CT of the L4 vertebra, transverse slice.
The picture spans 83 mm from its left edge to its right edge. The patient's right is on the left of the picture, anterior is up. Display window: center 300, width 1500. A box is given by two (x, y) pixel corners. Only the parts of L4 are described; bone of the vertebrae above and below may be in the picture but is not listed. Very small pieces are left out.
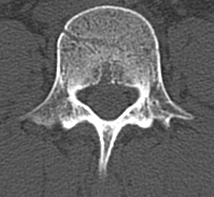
{"vertebral body of L4": "box (56, 5)-(162, 88)", "right pedicle of L4": "box (40, 77)-(83, 105)", "left pedicle of L4": "box (134, 78)-(175, 105)", "right transverse process of L4": "box (21, 107)-(41, 122)", "left transverse process of L4": "box (173, 104)-(194, 120)", "right lamina and pars region of L4": "box (38, 103)-(107, 140)", "left lamina and pars region of L4": "box (106, 104)-(175, 139)", "spinous process of L4": "box (98, 139)-(116, 175)"}
Parts of L4 on this slice: the vertebral body, both pedicles, both transverse processes, both laminae with the pars regions and the spinous process. The interpedicular distance on this slice is about 23 mm.